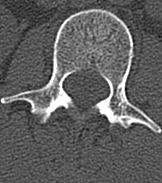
CT of the L2 vertebra, three planes.
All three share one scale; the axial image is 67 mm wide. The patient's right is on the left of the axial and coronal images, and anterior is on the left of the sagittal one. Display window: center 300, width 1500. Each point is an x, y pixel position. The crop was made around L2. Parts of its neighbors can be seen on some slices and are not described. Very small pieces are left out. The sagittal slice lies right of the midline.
Image 1, axial, parts of L2: vertebral body of L2 at (94, 39); right pedicle of L2 at (56, 82); left pedicle of L2 at (117, 89); right transverse process of L2 at (28, 96); left transverse process of L2 at (140, 117); right superior articular process of L2 at (42, 113); right lamina and pars region of L2 at (50, 99); left lamina and pars region of L2 at (121, 110).
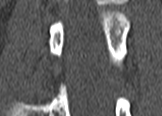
Image 2, coronal, parts of L2: vertebral body of L2 at (116, 25); right pedicle of L2 at (56, 39).
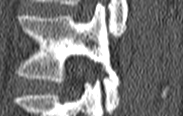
Image 3, sagittal, parts of L2: vertebral body of L2 at (51, 36); right pedicle of L2 at (80, 43); right superior articular process of L2 at (99, 20); right lamina and pars region of L2 at (99, 45); right inferior articular process of L2 at (111, 100).
Summary: On image 1 the right pedicle is about 6 mm wide and the left pedicle about 6 mm. The interpedicular distance on image 1 is about 19 mm.